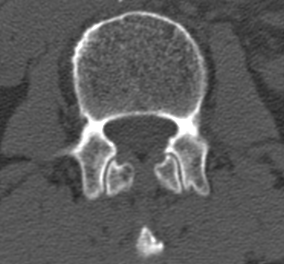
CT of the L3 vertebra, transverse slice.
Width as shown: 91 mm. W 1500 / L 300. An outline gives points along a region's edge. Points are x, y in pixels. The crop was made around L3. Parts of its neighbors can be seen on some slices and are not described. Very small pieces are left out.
The slice cuts L3 through the vertebral body, both pedicles, both superior articular processes and both laminae with the pars regions. Widths on this slice: right pedicle about 7 mm, left pedicle about 8 mm. The interpedicular distance on this slice is about 23 mm.
Position of the vertebral body of L3: outline 126,9 161,13 194,36 210,71 200,113 112,122 79,111 69,76 76,41 88,26.
The right pedicle of L3 is at outline 79,111 110,118 113,122 105,128 107,138 78,141 84,123.
The left pedicle of L3 is at outline 193,113 200,113 201,136 177,136 176,127 170,119.
Right superior articular process of L3: outline 102,139 112,140 118,154 104,172 104,192 97,199 87,200 82,192 82,166 90,148.
The left superior articular process of L3 is at outline 171,136 188,139 200,154 211,185 209,196 199,196 190,188 186,189 176,161 171,156 165,156 166,140.
Right lamina and pars region of L3: outline 93,139 102,139 88,152 82,167 82,173 70,150 77,141 83,142.
Left lamina and pars region of L3: outline 180,136 202,136 205,138 210,148 206,164 191,143 187,139.